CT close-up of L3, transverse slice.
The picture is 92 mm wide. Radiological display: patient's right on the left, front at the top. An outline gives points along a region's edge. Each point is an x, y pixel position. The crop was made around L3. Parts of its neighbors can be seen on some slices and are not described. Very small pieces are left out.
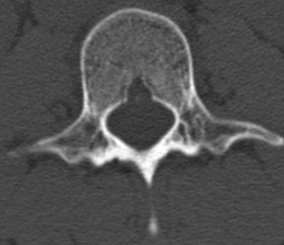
Findings: Of L3, the slice shows the vertebral body, both pedicles, both transverse processes, both laminae with the pars regions and the spinous process.
Position of the vertebral body of L3: outline (126, 6) (163, 12) (183, 28) (198, 93) (166, 108) (143, 97) (116, 110) (82, 104) (79, 46) (97, 20).
The right pedicle of L3 is at outline (84, 102) (99, 107) (115, 108) (108, 119) (110, 132) (63, 133) (81, 112).
The left pedicle of L3 is at outline (193, 93) (199, 94) (219, 122) (172, 128) (174, 117) (166, 107).
Position of the right transverse process of L3: outline (63, 131) (65, 135) (60, 156) (50, 153) (8, 156) (10, 151).
Position of the left transverse process of L3: outline (219, 118) (261, 125) (283, 136) (283, 145) (272, 147) (253, 139) (227, 144) (218, 124).
Position of the right lamina and pars region of L3: outline (74, 132) (116, 134) (133, 147) (146, 152) (147, 170) (138, 170) (131, 163) (118, 160) (100, 167) (90, 162) (70, 166) (60, 156) (65, 134).
Left lamina and pars region of L3: outline (204, 123) (218, 123) (221, 126) (224, 140) (230, 144) (223, 155) (204, 150) (196, 156) (186, 157) (176, 151) (172, 151) (156, 169) (147, 170) (144, 150) (171, 127).
Spinous process of L3, in 2 parts: outline (152, 169) (156, 169) (156, 173) (153, 184) (148, 189) (139, 170); outline (154, 213) (159, 225) (159, 232) (154, 237) (148, 232) (148, 222).